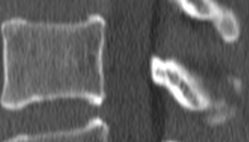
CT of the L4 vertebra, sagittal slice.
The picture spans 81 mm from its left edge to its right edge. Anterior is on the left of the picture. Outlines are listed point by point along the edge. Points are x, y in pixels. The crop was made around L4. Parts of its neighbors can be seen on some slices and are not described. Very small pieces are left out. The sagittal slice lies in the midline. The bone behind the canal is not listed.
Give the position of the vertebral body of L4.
Outline 88,13 108,19 102,108 59,99 2,111 0,20 72,22.